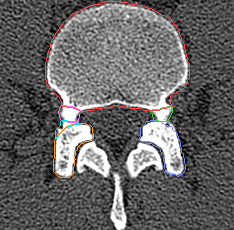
CT close-up of L4, axial slice, with colored outlines.
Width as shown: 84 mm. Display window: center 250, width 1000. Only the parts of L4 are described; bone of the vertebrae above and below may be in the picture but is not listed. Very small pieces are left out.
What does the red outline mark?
The vertebral body of L4.
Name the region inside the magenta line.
The right pedicle of L4.
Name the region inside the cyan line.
The right lamina and pars region of L4.
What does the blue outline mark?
The left superior articular process of L4.
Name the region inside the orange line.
The right superior articular process of L4.
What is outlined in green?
The left pedicle of L4.